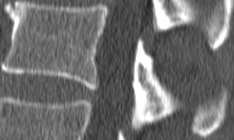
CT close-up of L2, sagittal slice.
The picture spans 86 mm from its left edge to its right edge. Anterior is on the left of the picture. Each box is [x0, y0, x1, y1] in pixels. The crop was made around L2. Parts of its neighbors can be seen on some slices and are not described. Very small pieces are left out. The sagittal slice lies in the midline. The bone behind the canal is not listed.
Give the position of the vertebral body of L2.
Box [1, 2, 109, 89].
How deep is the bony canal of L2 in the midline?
Midline anteroposterior diameter of the bony canal: about 13 mm.